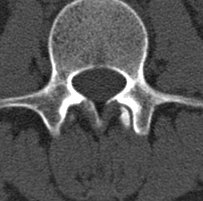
Lumbar spine CT, cropped around L2, 6 axial slices.
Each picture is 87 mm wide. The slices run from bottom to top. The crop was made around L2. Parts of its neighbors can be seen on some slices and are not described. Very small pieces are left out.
Image 1, axial, parts of L2: the left inferior articular process.
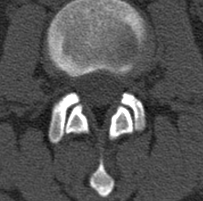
Image 2, axial, parts of L2: both laminae, both inferior articular processes and the spinous process.
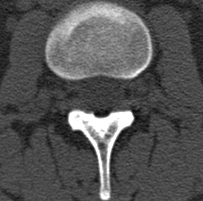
Image 3, axial, parts of L2: the vertebral body, both laminae and the spinous process.
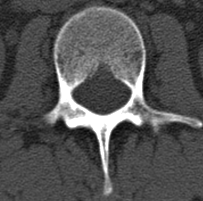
Image 4, axial, parts of L2: the vertebral body, both pedicles, the left transverse process, both laminae with the pars regions and the spinous process.
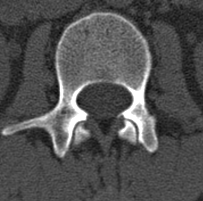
Image 5, axial, parts of L2: the vertebral body, both pedicles, the right transverse process, both superior articular processes and both laminae with the pars regions.
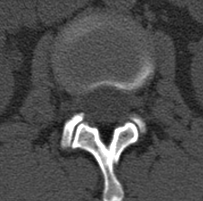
Image 6, axial, parts of L2: the vertebral body and both superior articular processes.
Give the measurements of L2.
- On image 4 the right pedicle is about 6 mm wide and the left pedicle about 5 mm.
- The interpedicular distance on image 4 is about 24 mm.
- Midline anteroposterior diameter of the bony canal: about 16 mm.
- The vertebral body measures about 40 mm across at its waist and 27 mm from front to back.